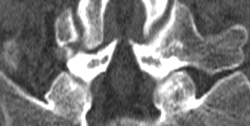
CT of the L5 vertebra, coronal slice.
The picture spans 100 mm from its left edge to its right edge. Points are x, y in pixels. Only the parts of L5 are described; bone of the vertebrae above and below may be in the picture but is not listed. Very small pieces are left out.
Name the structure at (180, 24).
The left superior articular process of L5.
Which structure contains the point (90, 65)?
The right lamina and pars region of L5.
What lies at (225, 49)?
The left transverse process of L5.
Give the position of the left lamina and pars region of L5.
(155, 57).
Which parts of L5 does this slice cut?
Both transverse processes, both superior articular processes, both laminae with the pars regions and the right inferior articular process.